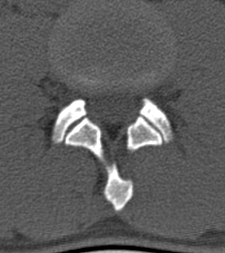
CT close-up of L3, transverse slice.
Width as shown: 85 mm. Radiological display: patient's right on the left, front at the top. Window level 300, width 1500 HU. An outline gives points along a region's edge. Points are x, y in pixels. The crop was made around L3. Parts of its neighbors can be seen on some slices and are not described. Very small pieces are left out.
Parts of L3 on this slice: both laminae, both inferior articular processes and the spinous process.
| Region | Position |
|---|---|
| right lamina of L3 | outline 93,123 98,124 102,130 104,159 100,160 81,147 87,138 |
| left lamina of L3 | outline 136,121 141,138 146,146 136,152 130,152 126,147 126,130 |
| right inferior articular process of L3 | outline 83,118 89,118 93,123 87,139 78,148 66,145 65,138 68,131 |
| left inferior articular process of L3 | outline 139,115 160,132 163,145 146,146 144,144 136,123 |
| spinous process of L3 | outline 114,164 125,179 132,180 134,186 132,199 120,211 115,210 103,195 106,181 105,165 |